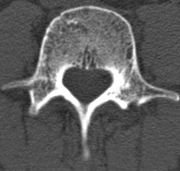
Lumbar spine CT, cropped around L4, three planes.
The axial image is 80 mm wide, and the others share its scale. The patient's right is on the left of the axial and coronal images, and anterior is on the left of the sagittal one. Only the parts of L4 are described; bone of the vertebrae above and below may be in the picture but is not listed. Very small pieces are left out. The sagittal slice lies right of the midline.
Image 1, axial, parts of L4: the vertebral body, both pedicles, both transverse processes, both laminae with the pars regions and the spinous process.
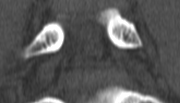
Image 2, coronal, parts of L4: the vertebral body and both pedicles.
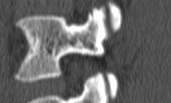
Image 3, sagittal, parts of L4: the vertebral body, the right pedicle, the right superior articular process, the right lamina and pars region and the right inferior articular process.
- On image 1 the right pedicle is about 13 mm wide and the left pedicle about 13 mm.
- On image 1 the pedicles lie about 21 mm apart.
- The bony canal measures about 14 mm from front to back in the midline.